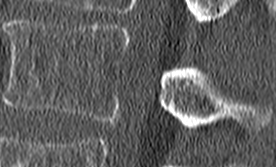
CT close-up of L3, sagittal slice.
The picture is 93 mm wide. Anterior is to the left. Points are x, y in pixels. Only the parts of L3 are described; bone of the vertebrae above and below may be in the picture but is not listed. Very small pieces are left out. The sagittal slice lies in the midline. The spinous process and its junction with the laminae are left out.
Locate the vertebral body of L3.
(71, 69).
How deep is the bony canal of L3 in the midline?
The bony canal measures about 14 mm from front to back in the midline.